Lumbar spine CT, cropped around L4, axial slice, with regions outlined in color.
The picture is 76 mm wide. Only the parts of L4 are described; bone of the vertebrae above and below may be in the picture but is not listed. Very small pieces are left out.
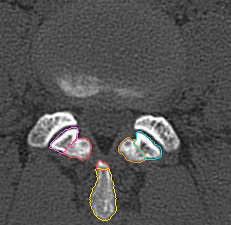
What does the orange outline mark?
The left lamina of L4.
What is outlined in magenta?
The right inferior articular process of L4.
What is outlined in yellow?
The spinous process of L4.
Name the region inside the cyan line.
The left inferior articular process of L4.
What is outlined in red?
The right lamina of L4.